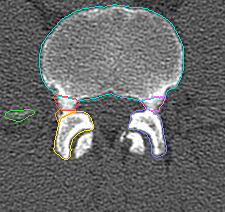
CT close-up of L4, axial slice, with colored outlines.
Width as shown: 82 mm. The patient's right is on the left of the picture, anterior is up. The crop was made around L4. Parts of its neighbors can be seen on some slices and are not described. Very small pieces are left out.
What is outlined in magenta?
The left pedicle of L4.
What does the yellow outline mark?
The right superior articular process of L4.
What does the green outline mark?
The right transverse process of L4.
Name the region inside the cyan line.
The vertebral body of L4.
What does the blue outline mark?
The left superior articular process of L4.
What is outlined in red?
The right pedicle of L4.
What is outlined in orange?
The right lamina and pars region of L4.